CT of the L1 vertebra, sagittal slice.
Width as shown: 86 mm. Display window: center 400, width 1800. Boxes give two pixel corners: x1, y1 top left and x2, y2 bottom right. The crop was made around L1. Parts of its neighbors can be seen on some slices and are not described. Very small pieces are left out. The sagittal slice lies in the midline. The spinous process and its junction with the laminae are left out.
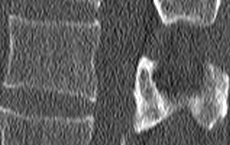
Parts of L1 on this slice: the vertebral body.
Vertebral body of L1: box x1=2 y1=15 x2=103 y2=104.